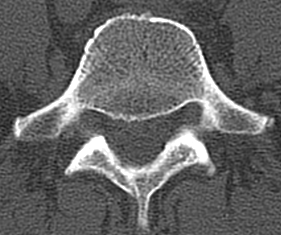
CT of the L5 vertebra, transverse slice.
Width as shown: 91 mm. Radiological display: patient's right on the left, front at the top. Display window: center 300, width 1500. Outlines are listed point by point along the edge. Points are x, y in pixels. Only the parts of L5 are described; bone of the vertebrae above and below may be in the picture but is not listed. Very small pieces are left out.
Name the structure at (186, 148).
The left lamina and pars region of L5.
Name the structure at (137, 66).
The vertebral body of L5.
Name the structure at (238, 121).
The left transverse process of L5.
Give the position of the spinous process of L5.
Outline 161,186 152,197 150,225 142,231 141,227 136,225 138,214 135,198 120,188.
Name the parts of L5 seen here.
The vertebral body, both pedicles, both transverse processes, both laminae with the pars regions and the spinous process.